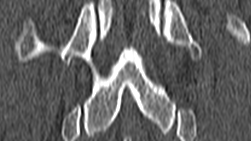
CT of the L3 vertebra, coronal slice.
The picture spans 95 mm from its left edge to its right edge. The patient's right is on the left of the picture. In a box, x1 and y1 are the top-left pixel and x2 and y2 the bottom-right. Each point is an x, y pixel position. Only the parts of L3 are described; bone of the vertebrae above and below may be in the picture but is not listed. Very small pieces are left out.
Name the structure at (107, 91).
The right lamina and pars region of L3.
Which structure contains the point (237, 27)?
The left transverse process of L3.
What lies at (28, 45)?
The right transverse process of L3.
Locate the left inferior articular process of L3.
Box x1=156 y1=100 x2=177 y2=134.
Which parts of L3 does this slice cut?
Both transverse processes, both superior articular processes, both laminae with the pars regions and both inferior articular processes.